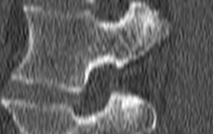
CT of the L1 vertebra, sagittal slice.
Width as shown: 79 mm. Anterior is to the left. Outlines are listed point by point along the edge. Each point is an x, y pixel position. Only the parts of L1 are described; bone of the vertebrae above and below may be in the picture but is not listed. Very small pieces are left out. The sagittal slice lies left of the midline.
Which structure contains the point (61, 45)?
The vertebral body of L1.
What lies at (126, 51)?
The left lamina and pars region of L1.
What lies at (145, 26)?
The left superior articular process of L1.
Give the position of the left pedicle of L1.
Outline 101,22 116,23 115,60 114,64 105,64 101,68 94,68 95,49 101,32.